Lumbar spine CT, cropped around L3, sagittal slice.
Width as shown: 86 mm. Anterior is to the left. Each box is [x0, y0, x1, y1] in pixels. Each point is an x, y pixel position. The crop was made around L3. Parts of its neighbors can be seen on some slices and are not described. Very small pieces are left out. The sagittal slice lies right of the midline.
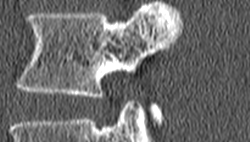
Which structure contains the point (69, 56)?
The vertebral body of L3.
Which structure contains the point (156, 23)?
The right superior articular process of L3.
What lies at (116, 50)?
The right pedicle of L3.
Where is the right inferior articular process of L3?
Box [148, 103, 163, 127].
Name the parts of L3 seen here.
The vertebral body, the right pedicle, the right superior articular process, the right lamina and pars region and the right inferior articular process.